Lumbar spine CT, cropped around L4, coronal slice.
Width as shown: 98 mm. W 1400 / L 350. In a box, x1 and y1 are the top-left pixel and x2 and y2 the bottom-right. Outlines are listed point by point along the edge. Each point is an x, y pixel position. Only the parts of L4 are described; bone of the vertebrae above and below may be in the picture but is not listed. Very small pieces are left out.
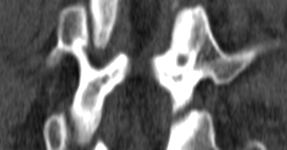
The left transverse process of L4 is at outline 267,40 281,40 281,46 275,53 267,53 265,56 253,60 248,71 243,72 241,78 237,78 227,58 227,51.
Right superior articular process of L4: box x1=54 y1=1 x2=91 y2=55.
The left superior articular process of L4 is at box x1=170 y1=4 x2=216 y2=52.
The right lamina and pars region of L4 is at box x1=71 y1=49 x2=132 y2=111.
Left lamina and pars region of L4: box x1=147 y1=42 x2=236 y2=111.
Right inferior articular process of L4: box x1=69 y1=101 x2=103 y2=144.
Findings: Parts of L4 on this slice: the left transverse process, both superior articular processes, both laminae with the pars regions and the right inferior articular process.